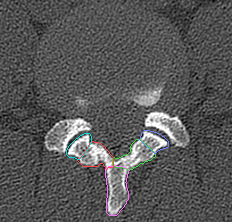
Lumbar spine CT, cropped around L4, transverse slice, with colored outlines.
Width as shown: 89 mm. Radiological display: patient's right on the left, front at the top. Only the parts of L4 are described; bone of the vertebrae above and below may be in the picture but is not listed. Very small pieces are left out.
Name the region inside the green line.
The left lamina of L4.
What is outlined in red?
The right lamina of L4.
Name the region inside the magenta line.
The spinous process of L4.
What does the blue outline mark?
The left inferior articular process of L4.
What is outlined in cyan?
The right inferior articular process of L4.